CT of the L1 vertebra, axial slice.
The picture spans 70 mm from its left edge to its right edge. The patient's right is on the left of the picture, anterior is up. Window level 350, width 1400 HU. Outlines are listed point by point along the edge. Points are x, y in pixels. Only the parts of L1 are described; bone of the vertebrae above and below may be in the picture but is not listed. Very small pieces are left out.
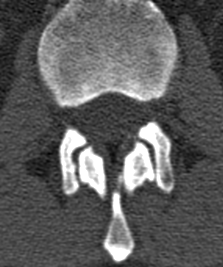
The slice cuts L1 through both laminae, both inferior articular processes and the spinous process.
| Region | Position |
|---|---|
| right lamina of L1 | outline 98,154 105,159 108,190 104,197 85,184 |
| left lamina of L1 | outline 131,151 147,181 133,192 127,191 120,181 123,157 |
| right inferior articular process of L1 | outline 79,156 94,156 96,159 86,183 81,183 74,192 68,192 65,184 69,186 77,175 76,164 |
| left inferior articular process of L1 | outline 136,144 144,144 150,150 153,164 161,172 164,181 172,185 170,190 162,190 144,178 131,152 |
| spinous process of L1 | outline 112,197 121,199 136,243 133,254 121,263 114,262 102,245 110,220 |